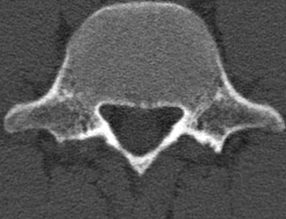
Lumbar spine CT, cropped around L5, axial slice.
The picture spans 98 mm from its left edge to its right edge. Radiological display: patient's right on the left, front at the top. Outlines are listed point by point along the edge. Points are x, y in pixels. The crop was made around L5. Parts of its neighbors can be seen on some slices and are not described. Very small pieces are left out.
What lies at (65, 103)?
The right pedicle of L5.
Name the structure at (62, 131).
The right lamina and pars region of L5.
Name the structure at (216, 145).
The left superior articular process of L5.
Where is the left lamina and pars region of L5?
Outline (177, 120) (236, 120) (243, 130) (232, 133) (225, 140) (223, 148) (219, 141) (212, 141) (212, 147) (206, 147) (189, 135) (185, 135) (173, 147) (164, 151) (146, 172) (140, 170) (140, 155) (154, 147).